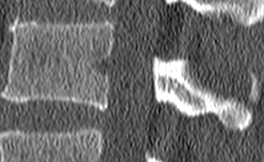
Lumbar spine CT, cropped around L3, sagittal slice.
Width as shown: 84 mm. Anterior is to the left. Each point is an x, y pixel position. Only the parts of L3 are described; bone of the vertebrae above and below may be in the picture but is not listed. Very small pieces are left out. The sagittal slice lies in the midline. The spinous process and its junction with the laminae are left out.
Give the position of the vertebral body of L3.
(64, 63).
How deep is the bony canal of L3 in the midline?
The bony canal measures about 14 mm from front to back in the midline.